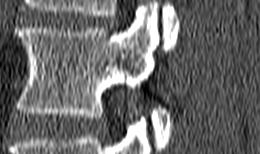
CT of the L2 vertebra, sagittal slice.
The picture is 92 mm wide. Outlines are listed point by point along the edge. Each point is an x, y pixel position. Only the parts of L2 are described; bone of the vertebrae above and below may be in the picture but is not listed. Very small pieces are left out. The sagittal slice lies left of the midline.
{"vertebral body of L2": "outline (15, 28) (106, 28) (111, 33) (106, 61) (110, 87) (103, 97) (105, 112) (101, 118) (20, 114) (15, 101) (26, 81) (28, 64)", "left pedicle of L2": "outline (112, 31) (128, 31) (131, 37) (128, 84) (110, 86) (105, 77)", "left superior articular process of L2": "outline (151, 0) (158, 0) (160, 5) (160, 43) (158, 46) (141, 45) (134, 41) (127, 32) (140, 3)", "left lamina and pars region of L2": "outline (129, 36) (142, 45) (158, 46) (154, 73) (140, 88) (128, 86)", "left inferior articular process of L2": "outline (152, 108) (167, 109) (173, 119) (170, 143) (164, 151) (157, 151) (154, 147) (150, 118)"}
Of L2, the slice shows the vertebral body, the left pedicle, the left superior articular process, the left lamina and pars region and the left inferior articular process.